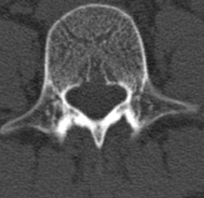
CT close-up of L4, axial slice.
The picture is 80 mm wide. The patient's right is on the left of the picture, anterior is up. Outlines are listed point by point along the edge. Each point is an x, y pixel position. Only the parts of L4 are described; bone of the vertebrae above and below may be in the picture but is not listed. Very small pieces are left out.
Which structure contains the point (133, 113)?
The left lamina and pars region of L4.
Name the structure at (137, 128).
The left superior articular process of L4.
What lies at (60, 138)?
The right superior articular process of L4.
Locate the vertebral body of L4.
Outline 89,2 121,7 134,18 150,77 122,87 73,89 44,76 47,31 65,12.
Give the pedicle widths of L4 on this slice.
Widths on this slice: right pedicle about 10 mm, left pedicle about 11 mm.